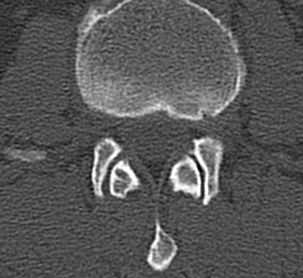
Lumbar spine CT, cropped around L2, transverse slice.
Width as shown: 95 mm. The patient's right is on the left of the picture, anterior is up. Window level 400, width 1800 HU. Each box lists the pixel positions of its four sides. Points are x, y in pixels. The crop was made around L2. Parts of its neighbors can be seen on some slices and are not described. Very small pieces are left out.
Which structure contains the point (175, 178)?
The left lamina of L2.
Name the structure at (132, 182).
The right lamina of L2.
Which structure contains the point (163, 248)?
The spinous process of L2.
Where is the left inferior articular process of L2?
Box left=181, top=157, right=202, bottom=199.